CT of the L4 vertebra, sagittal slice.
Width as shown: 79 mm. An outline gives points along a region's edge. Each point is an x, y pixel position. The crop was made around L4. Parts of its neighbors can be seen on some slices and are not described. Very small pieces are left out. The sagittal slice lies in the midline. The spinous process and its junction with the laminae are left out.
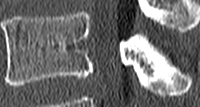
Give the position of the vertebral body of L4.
Outline 73,12 89,12 91,17 86,43 94,66 92,75 54,75 17,88 7,85 7,52 0,22 14,14 44,17.
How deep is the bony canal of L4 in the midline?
The bony canal measures about 12 mm from front to back in the midline.